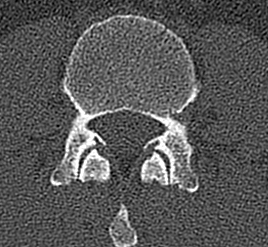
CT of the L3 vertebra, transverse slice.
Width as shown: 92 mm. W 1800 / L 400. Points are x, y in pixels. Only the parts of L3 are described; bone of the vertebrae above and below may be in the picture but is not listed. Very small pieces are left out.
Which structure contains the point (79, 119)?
The right pedicle of L3.
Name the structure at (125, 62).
The vertebral body of L3.
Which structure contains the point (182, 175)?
The left superior articular process of L3.
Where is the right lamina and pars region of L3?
(73, 129).
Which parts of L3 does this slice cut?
The vertebral body, both pedicles, both superior articular processes and both laminae with the pars regions.